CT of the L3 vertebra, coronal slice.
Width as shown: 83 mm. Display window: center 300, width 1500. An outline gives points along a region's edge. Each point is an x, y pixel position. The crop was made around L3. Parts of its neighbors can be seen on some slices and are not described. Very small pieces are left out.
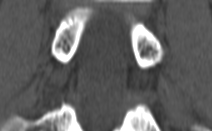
Findings: The slice cuts L3 through the vertebral body and both pedicles. On this slice the right pedicle is about 11 mm wide and the left pedicle about 12 mm. The interpedicular distance on this slice is about 21 mm.
The vertebral body of L3 is at outline 76,7 91,7 95,12 83,31 65,23 60,23.
Right pedicle of L3: outline 61,22 83,31 75,56 69,63 56,61 51,54 55,30.
Left pedicle of L3: outline 142,24 158,38 164,51 160,63 145,69 136,63 131,44 131,28.